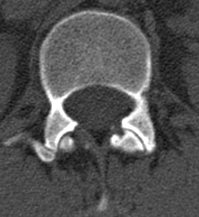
CT of the L1 vertebra, transverse slice.
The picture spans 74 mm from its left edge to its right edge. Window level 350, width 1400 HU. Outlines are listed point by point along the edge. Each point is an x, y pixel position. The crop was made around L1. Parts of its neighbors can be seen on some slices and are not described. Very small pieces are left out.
- Of L1, the slice shows the vertebral body, both pedicles, the right transverse process and both superior articular processes.
The vertebral body of L1 is at outline (81, 9) (121, 14) (146, 34) (154, 59) (148, 89) (126, 96) (96, 87) (69, 98) (46, 95) (39, 45) (60, 19).
Position of the right pedicle of L1: outline (49, 94) (68, 96) (64, 103) (64, 113) (49, 114).
Left pedicle of L1: outline (143, 89) (147, 89) (145, 95) (148, 101) (148, 112) (135, 111) (134, 103) (128, 94).
Position of the right transverse process of L1: outline (18, 134) (27, 136) (27, 140) (22, 140) (11, 147) (3, 145) (5, 139).
Right superior articular process of L1: outline (61, 113) (77, 121) (77, 126) (74, 131) (68, 132) (60, 141) (56, 159) (51, 163) (41, 162) (34, 152) (33, 141) (39, 143) (45, 141) (45, 125) (50, 116).
The left superior articular process of L1 is at outline (136, 110) (155, 129) (158, 147) (151, 156) (141, 151) (141, 141) (134, 133) (121, 127) (121, 119).